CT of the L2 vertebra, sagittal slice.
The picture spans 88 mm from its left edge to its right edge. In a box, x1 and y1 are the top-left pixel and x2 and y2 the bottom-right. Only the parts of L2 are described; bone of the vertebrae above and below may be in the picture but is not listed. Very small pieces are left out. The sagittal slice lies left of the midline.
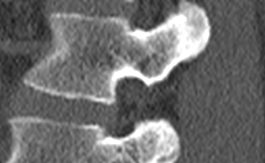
The slice cuts L2 through the vertebral body, the left pedicle, the left superior articular process and the left lamina and pars region.
{"vertebral body of L2": "box x1=22 y1=10 x2=133 y2=105", "left pedicle of L2": "box x1=121 y1=28 x2=149 y2=84", "left superior articular process of L2": "box x1=156 y1=1 x2=212 y2=63", "left lamina and pars region of L2": "box x1=145 y1=27 x2=180 y2=87"}